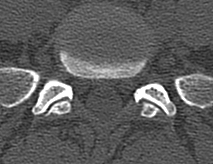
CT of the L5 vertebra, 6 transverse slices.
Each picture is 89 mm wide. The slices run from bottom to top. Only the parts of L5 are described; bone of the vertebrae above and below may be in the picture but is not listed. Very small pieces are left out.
Image 1, axial, parts of L5: both inferior articular processes.
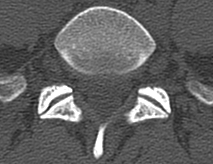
Image 2, axial, parts of L5: the vertebral body, both laminae, both inferior articular processes and the spinous process.
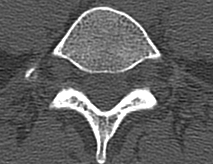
Image 3, axial, parts of L5: the vertebral body, both laminae and the spinous process.
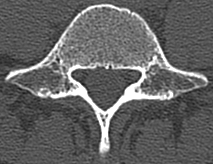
Image 4, axial, parts of L5: the vertebral body, both pedicles, both transverse processes, both laminae with the pars regions and the spinous process.
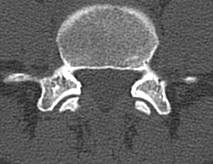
Image 5, axial, parts of L5: the vertebral body, both pedicles, both transverse processes, both superior articular processes and the right lamina and pars region.
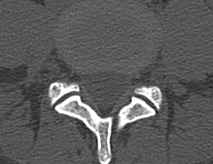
Image 6, axial, parts of L5: both superior articular processes.
The bony canal measures about 15 mm from front to back in the midline. The body is about 45 mm wide and 27 mm deep at mid-height.